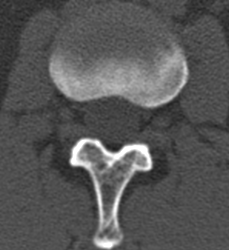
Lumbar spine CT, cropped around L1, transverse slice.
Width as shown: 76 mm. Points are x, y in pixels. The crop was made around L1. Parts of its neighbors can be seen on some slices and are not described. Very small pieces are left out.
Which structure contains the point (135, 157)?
The left lamina of L1.
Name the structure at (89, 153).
The right lamina of L1.
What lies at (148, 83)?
The vertebral body of L1.
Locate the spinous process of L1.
(108, 192).
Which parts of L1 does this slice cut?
The vertebral body, both laminae and the spinous process.